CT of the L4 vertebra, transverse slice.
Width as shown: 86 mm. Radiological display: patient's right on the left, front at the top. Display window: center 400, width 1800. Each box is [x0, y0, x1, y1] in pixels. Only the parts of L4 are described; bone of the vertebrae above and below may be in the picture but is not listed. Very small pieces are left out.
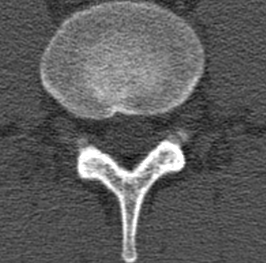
Vertebral body of L4: box [38, 0, 206, 121].
The right lamina of L4 is at box [75, 137, 129, 188].
Left lamina of L4: box [129, 136, 187, 186].
Spinous process of L4: box [107, 182, 153, 262].
Of L4, the slice shows the vertebral body, both laminae and the spinous process.